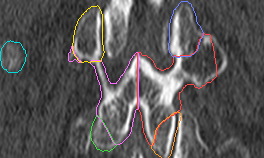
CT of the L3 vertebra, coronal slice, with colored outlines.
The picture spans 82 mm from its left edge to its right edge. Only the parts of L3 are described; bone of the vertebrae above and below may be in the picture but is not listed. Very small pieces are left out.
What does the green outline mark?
The right inferior articular process of L3.
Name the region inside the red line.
The left lamina and pars region of L3.
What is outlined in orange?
The left inferior articular process of L3.
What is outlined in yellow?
The right superior articular process of L3.
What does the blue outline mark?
The left superior articular process of L3.
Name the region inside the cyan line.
The right transverse process of L3.
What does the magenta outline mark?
The right lamina and pars region of L3.